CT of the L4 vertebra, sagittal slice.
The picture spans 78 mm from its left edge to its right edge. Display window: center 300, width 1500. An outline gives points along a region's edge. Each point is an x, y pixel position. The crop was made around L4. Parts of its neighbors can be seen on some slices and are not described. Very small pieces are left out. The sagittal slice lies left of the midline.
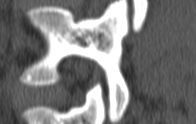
Position of the vertebral body of L4: outline 36,7 69,9 77,20 71,38 70,56 58,68 61,81 43,87 24,85 19,80 21,73 38,61 46,49 40,33 26,16 28,9.
Left pedicle of L4: outline 91,17 97,19 97,45 94,60 69,55 76,21.
Left superior articular process of L4: outline 126,0 129,32 122,39 107,37 100,17 111,2 124,2.
The left lamina and pars region of L4 is at outline 99,17 104,33 108,37 121,39 124,37 121,69 128,88 122,85 107,85 103,70 94,61.
Left inferior articular process of L4: outline 107,85 123,85 130,92 128,108 117,123 110,122 107,115.
Of L4, the slice shows the vertebral body, the left pedicle, the left superior articular process, the left lamina and pars region and the left inferior articular process.